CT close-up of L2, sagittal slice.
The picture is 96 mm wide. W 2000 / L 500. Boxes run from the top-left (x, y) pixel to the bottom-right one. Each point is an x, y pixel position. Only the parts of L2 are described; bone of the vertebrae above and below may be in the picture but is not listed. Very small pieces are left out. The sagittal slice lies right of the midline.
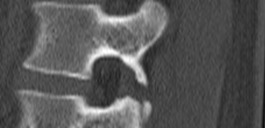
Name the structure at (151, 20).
The right superior articular process of L2.
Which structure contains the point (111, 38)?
The right pedicle of L2.
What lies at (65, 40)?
The vertebral body of L2.
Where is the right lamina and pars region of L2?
Box (120, 21) to (152, 87).
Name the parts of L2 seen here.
The vertebral body, the right pedicle, the right superior articular process, the right lamina and pars region and the right inferior articular process.